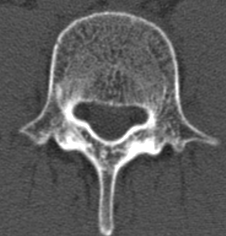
CT close-up of L4, transverse slice.
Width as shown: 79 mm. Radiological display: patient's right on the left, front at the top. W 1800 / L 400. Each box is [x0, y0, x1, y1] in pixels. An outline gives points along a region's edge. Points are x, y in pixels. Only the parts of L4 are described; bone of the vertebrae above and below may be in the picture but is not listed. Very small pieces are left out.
The slice cuts L4 through the vertebral body, both pedicles, both transverse processes, both laminae with the pars regions and the spinous process. Widths on this slice: right pedicle about 10 mm, left pedicle about 13 mm.
{"vertebral body of L4": "box [48, 11, 181, 107]", "right pedicle of L4": "box [35, 82, 91, 126]", "left pedicle of L4": "box [134, 83, 188, 126]", "right transverse process of L4": "box [18, 118, 37, 141]", "left transverse process of L4": "outline 187,120 207,135 218,137 222,144 212,147 199,141 189,142", "right lamina and pars region of L4": "box [34, 126, 111, 169]", "left lamina and pars region of L4": "box [109, 124, 192, 169]", "spinous process of L4": "box [97, 169, 120, 235]"}